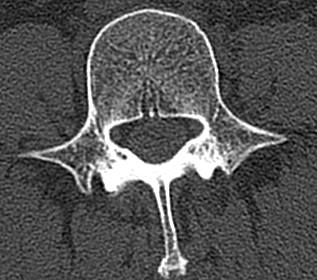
CT of the L4 vertebra, axial slice.
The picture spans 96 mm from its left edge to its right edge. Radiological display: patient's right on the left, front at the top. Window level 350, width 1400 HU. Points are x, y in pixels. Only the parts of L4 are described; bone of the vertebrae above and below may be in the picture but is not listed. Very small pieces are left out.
Findings: Of L4, the slice shows the vertebral body, both pedicles, both transverse processes, both laminae with the pars regions and the spinous process. Widths on this slice: right pedicle about 9 mm, left pedicle about 10 mm. The interpedicular distance on this slice is about 27 mm.
The vertebral body of L4 is at (149, 63).
Position of the right pedicle of L4: (94, 130).
Position of the left pedicle of L4: (220, 120).
The right transverse process of L4 is at (63, 155).
Position of the left transverse process of L4: (258, 137).
The right lamina and pars region of L4 is at (116, 165).
Position of the left lamina and pars region of L4: (203, 154).
The spinous process of L4 is at (173, 260).